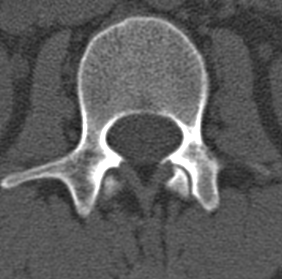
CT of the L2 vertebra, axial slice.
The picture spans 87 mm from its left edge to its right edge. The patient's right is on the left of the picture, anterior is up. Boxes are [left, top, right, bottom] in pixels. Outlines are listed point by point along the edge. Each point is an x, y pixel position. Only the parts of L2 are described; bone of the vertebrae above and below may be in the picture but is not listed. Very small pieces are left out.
Position of the vertebral body of L2: box [75, 15, 209, 123].
The right pedicle of L2 is at box [75, 117, 116, 148].
Position of the left pedicle of L2: box [175, 115, 206, 148].
Right transverse process of L2: box [0, 156, 67, 189].
Position of the right superior articular process of L2: box [70, 149, 115, 217].
Left superior articular process of L2: box [169, 145, 220, 212].
Position of the right lamina and pars region of L2: outline 101,145 109,145 121,154 124,164 115,167 113,155 108,149 104,150 82,167 71,193 63,183 66,155 75,148.
The left lamina and pars region of L2 is at outline 189,147 206,148 217,160 220,165 218,185 211,178 207,166.
Findings: Parts of L2 on this slice: the vertebral body, both pedicles, the right transverse process, both superior articular processes and both laminae with the pars regions. On this slice the right pedicle is about 8 mm wide and the left pedicle about 6 mm. On this slice the pedicles lie about 23 mm apart.